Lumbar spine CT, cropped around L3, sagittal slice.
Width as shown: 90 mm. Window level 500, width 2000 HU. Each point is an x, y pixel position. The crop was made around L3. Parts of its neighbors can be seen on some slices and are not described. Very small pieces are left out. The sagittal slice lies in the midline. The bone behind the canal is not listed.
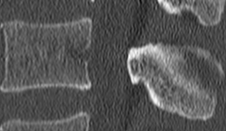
Position of the vertebral body of L3: (38, 55).
Findings: Of L3, the slice shows the vertebral body. Midline anteroposterior diameter of the bony canal: about 15 mm.